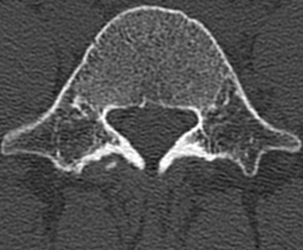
CT of the L5 vertebra, transverse slice.
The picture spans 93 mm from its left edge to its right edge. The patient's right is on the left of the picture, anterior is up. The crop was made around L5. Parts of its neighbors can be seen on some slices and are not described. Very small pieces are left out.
The slice cuts L5 through the vertebral body, both pedicles, both transverse processes, the right superior articular process and both laminae with the pars regions.